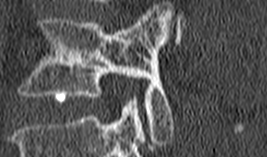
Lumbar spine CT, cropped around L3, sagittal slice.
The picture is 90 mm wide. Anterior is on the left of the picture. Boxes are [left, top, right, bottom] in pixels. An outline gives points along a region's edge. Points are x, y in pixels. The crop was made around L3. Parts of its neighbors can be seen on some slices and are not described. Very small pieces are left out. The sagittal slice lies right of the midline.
Vertebral body of L3: box [15, 18, 112, 104].
Right pedicle of L3: box [106, 28, 130, 77].
Position of the right superior articular process of L3: box [133, 1, 181, 52].
Right lamina and pars region of L3: outline 133,25 135,31 150,48 160,52 161,76 174,112 174,123 171,116 163,106 150,99 145,99 146,83 142,79 129,77 130,28.
Position of the right inferior articular process of L3: box [143, 98, 174, 150].
The spinous process of L3 is at box [235, 120, 246, 134].
Parts of L3 on this slice: the vertebral body, the right pedicle, the right superior articular process, the right lamina and pars region, the right inferior articular process and the spinous process.